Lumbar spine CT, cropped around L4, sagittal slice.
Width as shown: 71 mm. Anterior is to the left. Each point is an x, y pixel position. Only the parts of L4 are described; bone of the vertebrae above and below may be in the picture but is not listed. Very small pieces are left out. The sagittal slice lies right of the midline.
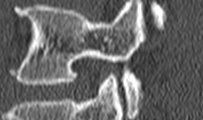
{"vertebral body of L4": "(58, 34)", "right pedicle of L4": "(97, 45)", "right superior articular process of L4": "(130, 21)", "right lamina and pars region of L4": "(120, 51)", "right inferior articular process of L4": "(132, 87)"}
Parts of L4 on this slice: the vertebral body, the right pedicle, the right superior articular process, the right lamina and pars region and the right inferior articular process.